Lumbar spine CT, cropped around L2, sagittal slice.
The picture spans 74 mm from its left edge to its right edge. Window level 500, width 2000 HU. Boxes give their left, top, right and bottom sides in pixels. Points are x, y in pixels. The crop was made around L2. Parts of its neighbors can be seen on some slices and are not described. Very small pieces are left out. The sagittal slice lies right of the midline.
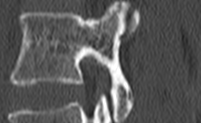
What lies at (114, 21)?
The right superior articular process of L2.
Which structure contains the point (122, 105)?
The right inferior articular process of L2.
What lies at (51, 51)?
The vertebral body of L2.
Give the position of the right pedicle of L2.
Box left=81, top=18, right=101, bottom=62.